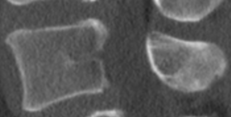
CT close-up of L5, sagittal slice.
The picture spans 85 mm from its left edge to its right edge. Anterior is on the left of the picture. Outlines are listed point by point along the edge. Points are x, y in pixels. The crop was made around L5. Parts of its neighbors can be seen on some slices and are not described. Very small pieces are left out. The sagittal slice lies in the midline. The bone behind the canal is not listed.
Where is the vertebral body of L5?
Outline (81, 17) (100, 17) (110, 29) (104, 63) (111, 86) (100, 96) (21, 111) (15, 57) (1, 35) (20, 25) (74, 24).
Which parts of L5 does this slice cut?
The vertebral body.